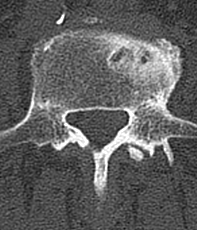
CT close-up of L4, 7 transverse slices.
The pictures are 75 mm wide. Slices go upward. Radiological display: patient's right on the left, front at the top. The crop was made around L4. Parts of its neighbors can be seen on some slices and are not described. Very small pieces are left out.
Image 1, axial, parts of L4: the left inferior articular process.
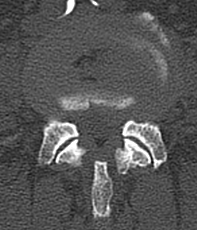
Image 2, axial, parts of L4: the vertebral body, both laminae, both inferior articular processes and the spinous process.
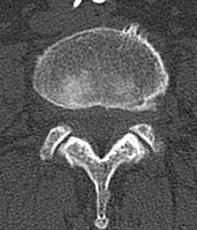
Image 3, axial, parts of L4: the vertebral body, both laminae, both inferior articular processes and the spinous process.
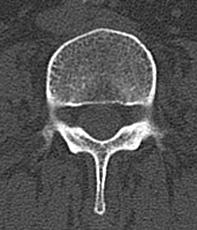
Image 4, axial, parts of L4: the vertebral body, both pedicles, both laminae with the pars regions and the spinous process.
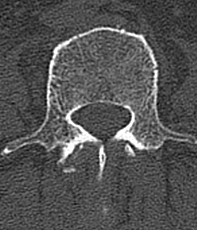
Image 5, axial, parts of L4: the vertebral body, both pedicles, both transverse processes, both superior articular processes, both laminae with the pars regions and the spinous process.
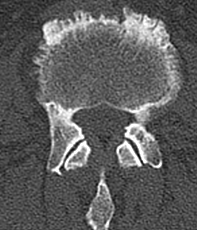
Image 6, axial, parts of L4: the vertebral body, both pedicles, both superior articular processes and the right lamina and pars region.
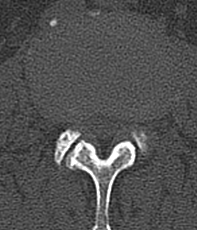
Image 7, axial, parts of L4: both superior articular processes.
- Widths on image 5: right pedicle about 9 mm, left pedicle about 11 mm.
- The interpedicular distance on image 5 is about 22 mm.
- The body is about 43 mm wide and 30 mm deep at mid-height.